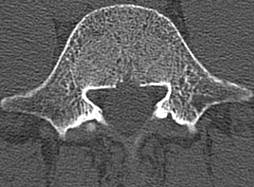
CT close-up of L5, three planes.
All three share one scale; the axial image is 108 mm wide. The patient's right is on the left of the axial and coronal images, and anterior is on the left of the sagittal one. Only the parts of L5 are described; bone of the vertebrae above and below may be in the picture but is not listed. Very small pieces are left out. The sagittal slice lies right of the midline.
Image 1, axial, parts of L5: the vertebral body, both pedicles, both transverse processes and both laminae with the pars regions.
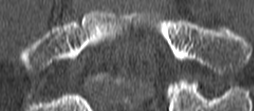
Image 2, coronal, parts of L5: the vertebral body, both pedicles and both transverse processes.
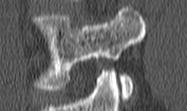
Image 3, sagittal, parts of L5: the vertebral body, the right pedicle, the right superior articular process, the right lamina and pars region and the right inferior articular process.